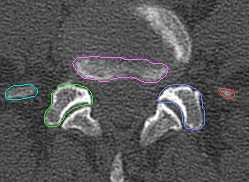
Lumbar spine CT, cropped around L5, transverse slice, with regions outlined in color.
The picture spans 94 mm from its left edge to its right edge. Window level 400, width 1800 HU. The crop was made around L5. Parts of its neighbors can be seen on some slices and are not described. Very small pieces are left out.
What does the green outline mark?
The right superior articular process of L5.
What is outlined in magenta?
The vertebral body of L5.
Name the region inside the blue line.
The left superior articular process of L5.
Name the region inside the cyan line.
The right transverse process of L5.
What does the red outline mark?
The left transverse process of L5.